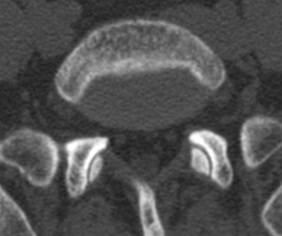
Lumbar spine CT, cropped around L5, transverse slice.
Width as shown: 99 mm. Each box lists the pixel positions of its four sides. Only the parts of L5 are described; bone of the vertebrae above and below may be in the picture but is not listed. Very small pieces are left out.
Parts of L5 on this slice: the vertebral body and both inferior articular processes.
Position of the vertebral body of L5: box left=54, top=20, right=224, bottom=101.
The right inferior articular process of L5 is at box left=88, top=156, right=103, bottom=182.
Position of the left inferior articular process of L5: box left=189, top=147, right=210, bottom=175.